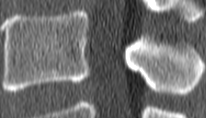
Lumbar spine CT, cropped around L4, sagittal slice.
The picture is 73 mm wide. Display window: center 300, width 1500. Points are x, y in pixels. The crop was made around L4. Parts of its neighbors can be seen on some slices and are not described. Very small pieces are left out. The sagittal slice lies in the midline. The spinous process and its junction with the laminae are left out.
- Parts of L4 on this slice: the vertebral body.
- Body height: about 28 mm anterior, 24 mm central, 26 mm posterior.
- The bony canal measures about 13 mm from front to back in the midline.
Vertebral body of L4: (38, 48).